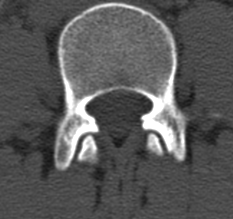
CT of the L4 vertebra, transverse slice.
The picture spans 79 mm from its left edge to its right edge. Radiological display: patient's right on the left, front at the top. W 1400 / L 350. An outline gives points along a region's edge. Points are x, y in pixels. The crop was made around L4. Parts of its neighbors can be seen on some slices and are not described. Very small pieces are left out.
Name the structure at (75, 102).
The right pedicle of L4.
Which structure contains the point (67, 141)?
The right superior articular process of L4.
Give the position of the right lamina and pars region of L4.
Outline 64,115 77,115 56,138 57,122.
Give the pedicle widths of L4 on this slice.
On this slice the right pedicle is about 8 mm wide and the left pedicle about 9 mm.